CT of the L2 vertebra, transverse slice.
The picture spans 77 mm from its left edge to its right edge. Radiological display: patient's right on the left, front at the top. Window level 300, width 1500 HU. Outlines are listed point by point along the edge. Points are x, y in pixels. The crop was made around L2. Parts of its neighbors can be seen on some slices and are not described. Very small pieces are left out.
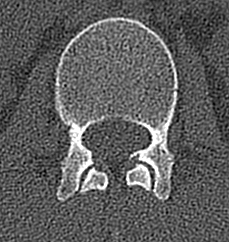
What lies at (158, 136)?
The left pedicle of L2.
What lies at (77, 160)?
The right superior articular process of L2.
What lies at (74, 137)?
The right pedicle of L2.
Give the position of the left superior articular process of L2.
Outline 149,145 168,152 173,159 172,188 170,197 165,201 158,200 152,192 154,174 151,167 134,156 136,151.
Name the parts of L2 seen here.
The vertebral body, both pedicles and both superior articular processes.